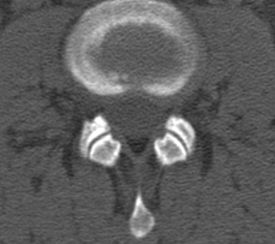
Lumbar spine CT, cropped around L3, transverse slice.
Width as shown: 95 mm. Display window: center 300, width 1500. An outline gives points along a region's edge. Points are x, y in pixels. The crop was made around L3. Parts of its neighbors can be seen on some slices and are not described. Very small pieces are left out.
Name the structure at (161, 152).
The left lamina of L3.
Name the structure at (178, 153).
The left inferior articular process of L3.
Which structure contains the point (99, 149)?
The right inferior articular process of L3.
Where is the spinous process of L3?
Outline 140,192 146,205 156,217 156,226 148,236 136,239 128,231 128,218 133,208 134,198.